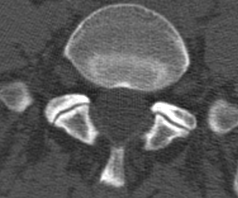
Lumbar spine CT, cropped around L5, axial slice.
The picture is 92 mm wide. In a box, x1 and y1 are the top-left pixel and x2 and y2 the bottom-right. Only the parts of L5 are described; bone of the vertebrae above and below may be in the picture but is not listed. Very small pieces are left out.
Of L5, the slice shows the vertebral body, both laminae, both inferior articular processes and the spinous process.
{"vertebral body of L5": "box x1=63 y1=2 x2=190 y2=90", "right lamina of L5": "box x1=67 y1=113 x2=100 y2=146", "left lamina of L5": "box x1=144 y1=122 x2=174 y2=152", "right inferior articular process of L5": "box x1=54 y1=105 x2=89 y2=133", "left inferior articular process of L5": "box x1=154 y1=113 x2=190 y2=138", "spinous process of L5": "box x1=100 y1=152 x2=125 y2=189"}